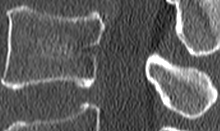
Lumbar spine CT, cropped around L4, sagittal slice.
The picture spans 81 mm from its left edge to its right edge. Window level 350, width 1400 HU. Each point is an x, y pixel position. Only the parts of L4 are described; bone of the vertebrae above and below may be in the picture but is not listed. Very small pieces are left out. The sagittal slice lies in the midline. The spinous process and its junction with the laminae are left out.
Findings: The slice cuts L4 through the vertebral body. The body is about 32 mm high at the front, 26 mm centrally and 28 mm at the back. Midline anteroposterior diameter of the bony canal: about 18 mm.
The vertebral body of L4 is at (42, 50).